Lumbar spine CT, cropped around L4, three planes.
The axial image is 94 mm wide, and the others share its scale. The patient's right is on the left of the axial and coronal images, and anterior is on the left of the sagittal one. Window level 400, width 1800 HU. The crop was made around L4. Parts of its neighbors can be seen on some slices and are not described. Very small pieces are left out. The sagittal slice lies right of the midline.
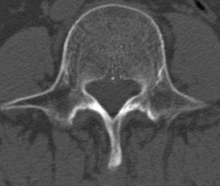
Image 1, axial, parts of L4: the vertebral body, both pedicles, both transverse processes, the right superior articular process, both laminae with the pars regions and the spinous process.
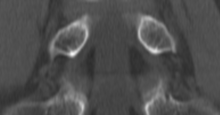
Image 2, coronal, parts of L4: the vertebral body and both pedicles.
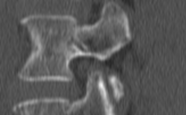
Image 3, sagittal, parts of L4: the vertebral body, the right pedicle, the right superior articular process, the right lamina and pars region and the right inferior articular process.
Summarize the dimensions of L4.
Widths on image 1: right pedicle about 13 mm, left pedicle about 14 mm. On image 1 the pedicles lie about 23 mm apart.